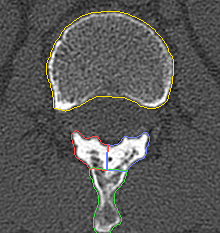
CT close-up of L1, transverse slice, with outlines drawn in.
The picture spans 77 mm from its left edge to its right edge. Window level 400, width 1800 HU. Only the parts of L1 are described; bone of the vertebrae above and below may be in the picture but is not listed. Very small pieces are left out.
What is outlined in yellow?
The vertebral body of L1.
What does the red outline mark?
The right lamina of L1.
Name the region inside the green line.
The spinous process of L1.
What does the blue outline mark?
The left lamina of L1.